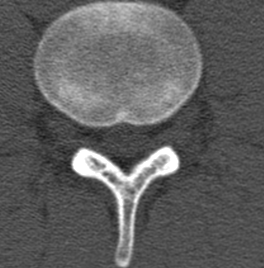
Lumbar spine CT, cropped around L4, transverse slice.
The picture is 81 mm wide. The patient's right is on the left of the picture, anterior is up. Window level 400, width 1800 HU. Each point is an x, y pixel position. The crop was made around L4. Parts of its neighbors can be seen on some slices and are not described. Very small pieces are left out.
- Parts of L4 on this slice: the vertebral body, both laminae and the spinous process.
The vertebral body of L4 is at (103, 63).
Right lamina of L4: (88, 163).
Position of the left lamina of L4: (165, 161).
Spinous process of L4: (127, 205).